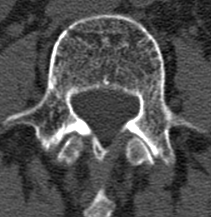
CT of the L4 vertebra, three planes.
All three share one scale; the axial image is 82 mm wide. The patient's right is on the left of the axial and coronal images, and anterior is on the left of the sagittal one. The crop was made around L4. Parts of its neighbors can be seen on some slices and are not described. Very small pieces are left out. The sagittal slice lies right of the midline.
Image 1, axial, parts of L4: the vertebral body, both pedicles, both transverse processes, both superior articular processes and both laminae with the pars regions.
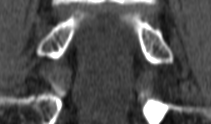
Image 2, coronal, parts of L4: the vertebral body and both pedicles.
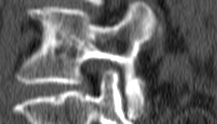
Image 3, sagittal, parts of L4: the vertebral body, the right pedicle, the right superior articular process, the right lamina and pars region and the right inferior articular process.
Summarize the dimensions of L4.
On image 1 the right pedicle is about 11 mm wide and the left pedicle about 10 mm. On image 1 the pedicles lie about 26 mm apart.